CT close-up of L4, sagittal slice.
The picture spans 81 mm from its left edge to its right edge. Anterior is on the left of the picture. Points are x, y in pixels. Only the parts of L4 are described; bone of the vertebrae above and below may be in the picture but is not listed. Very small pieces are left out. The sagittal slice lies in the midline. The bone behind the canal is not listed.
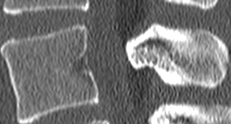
Parts of L4 on this slice: the vertebral body. Body height: about 28 mm anterior, 26 mm central, 28 mm posterior. The bony canal measures about 14 mm from front to back in the midline.
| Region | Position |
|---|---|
| vertebral body of L4 | (52, 72) |